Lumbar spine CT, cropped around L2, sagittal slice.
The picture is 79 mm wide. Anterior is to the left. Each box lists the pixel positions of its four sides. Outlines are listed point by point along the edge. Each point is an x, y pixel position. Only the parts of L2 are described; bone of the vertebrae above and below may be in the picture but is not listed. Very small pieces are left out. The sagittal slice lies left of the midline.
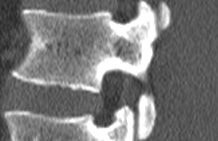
Vertebral body of L2: box left=9, top=7, right=114, bottom=93.
Left pedicle of L2: box left=107, top=20, right=126, bottom=73.
Left superior articular process of L2: box left=128, top=0, right=160, bottom=46.
Left lamina and pars region of L2, in 2 parts: box left=125, top=24, right=154, bottom=82; outline (144, 88) (153, 95) (157, 115) (151, 106) (137, 101).
The left inferior articular process of L2 is at box left=136, top=101, right=157, bottom=140.
- Parts of L2 on this slice: the vertebral body, the left pedicle, the left superior articular process, the left lamina and pars region and the left inferior articular process.